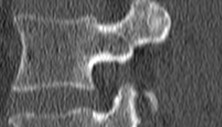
CT close-up of L3, sagittal slice.
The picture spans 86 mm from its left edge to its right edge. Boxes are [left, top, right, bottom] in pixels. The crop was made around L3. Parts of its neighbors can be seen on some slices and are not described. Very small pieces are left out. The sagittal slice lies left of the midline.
Findings: Parts of L3 on this slice: the vertebral body, the left pedicle, the left superior articular process, the left lamina and pars region and the left inferior articular process.
Position of the vertebral body of L3: box [11, 15, 100, 93].
The left pedicle of L3 is at box [94, 22, 119, 63].
Position of the left superior articular process of L3: box [119, 0, 172, 43].
The left lamina and pars region of L3 is at box [118, 22, 149, 64].
Position of the left inferior articular process of L3: box [141, 90, 157, 114].